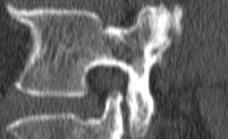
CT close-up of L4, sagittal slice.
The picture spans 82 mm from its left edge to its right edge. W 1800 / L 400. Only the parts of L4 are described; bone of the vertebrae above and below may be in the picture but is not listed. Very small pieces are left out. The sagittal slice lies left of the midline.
- The slice cuts L4 through the vertebral body, the left pedicle, the left superior articular process, the left lamina and pars region and the left inferior articular process.